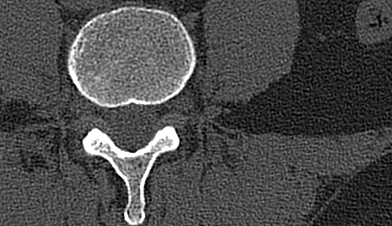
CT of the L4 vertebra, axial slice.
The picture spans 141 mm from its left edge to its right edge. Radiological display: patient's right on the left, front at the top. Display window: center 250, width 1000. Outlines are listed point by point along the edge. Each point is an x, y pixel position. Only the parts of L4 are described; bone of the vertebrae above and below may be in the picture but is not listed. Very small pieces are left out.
Parts of L4 on this slice: the vertebral body, both laminae and the spinous process.
{"vertebral body of L4": "outline 132,2 180,18 197,46 197,72 163,106 99,108 70,81 65,51 85,20", "right lamina of L4": "outline 90,128 99,128 105,132 121,150 134,152 134,161 109,162 102,157 80,153 82,151 81,143 91,131", "left lamina of L4": "outline 165,126 175,127 181,139 179,149 174,150 172,154 164,154 155,158 156,162 134,161 134,152 145,147 155,134", "spinous process of L4": "outline 110,161 155,161 145,185 144,210 147,218 143,225 126,225 123,217 126,192"}